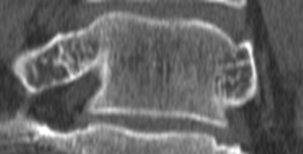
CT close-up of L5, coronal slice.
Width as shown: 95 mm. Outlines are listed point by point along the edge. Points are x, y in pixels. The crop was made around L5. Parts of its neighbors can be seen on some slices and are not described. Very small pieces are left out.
Of L5, the slice shows the vertebral body, both pedicles and the right transverse process.
{"vertebral body of L5": "outline (105, 12) (196, 17) (231, 37) (247, 37) (228, 49) (237, 60) (223, 75) (225, 103) (242, 105) (228, 112) (231, 127) (82, 114) (99, 86) (107, 46) (89, 22)", "right pedicle of L5": "outline (84, 24) (96, 25) (104, 33) (107, 46) (97, 72) (69, 86) (47, 89) (39, 95) (26, 94) (35, 87) (44, 70) (51, 47) (48, 41) (55, 31) (75, 31)", "left pedicle of L5": "outline (247, 37) (252, 37) (255, 41) (259, 93) (247, 105) (227, 105) (225, 104) (227, 100) (222, 95) (223, 74) (234, 64) (238, 53) (228, 48) (241, 43)", "right transverse process of L5": "outline (47, 43) (51, 46) (45, 59) (44, 71) (35, 88) (21, 89) (16, 85) (15, 76) (11, 72) (12, 63) (23, 50)"}